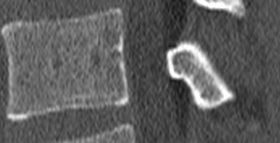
Lumbar spine CT, cropped around L4, sagittal slice.
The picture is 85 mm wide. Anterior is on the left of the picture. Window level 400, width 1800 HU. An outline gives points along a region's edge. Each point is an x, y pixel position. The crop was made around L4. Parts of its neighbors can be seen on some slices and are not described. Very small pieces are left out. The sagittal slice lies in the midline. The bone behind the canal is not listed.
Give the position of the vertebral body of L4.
Outline 108,10 121,10 125,19 128,103 10,121 2,27.
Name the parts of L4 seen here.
The vertebral body.
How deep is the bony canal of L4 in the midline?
Midline anteroposterior diameter of the bony canal: about 12 mm.